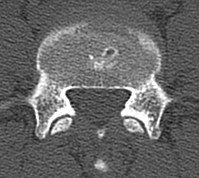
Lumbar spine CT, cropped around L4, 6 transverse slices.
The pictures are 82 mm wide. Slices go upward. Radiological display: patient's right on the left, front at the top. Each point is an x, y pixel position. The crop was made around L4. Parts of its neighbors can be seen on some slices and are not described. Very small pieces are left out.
Image 1, axial, parts of L4: right inferior articular process of L4 at (62, 124); left inferior articular process of L4 at (131, 125); spinous process of L4 at (101, 164).
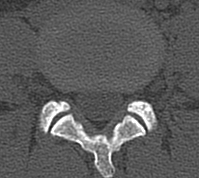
Image 2, axial, parts of L4: right lamina of L4 at (76, 132); left lamina of L4 at (120, 133); right inferior articular process of L4 at (66, 121); left inferior articular process of L4 at (129, 121); spinous process of L4 at (103, 163).
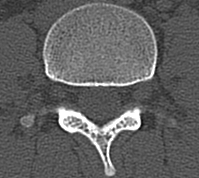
Image 3, axial, parts of L4: vertebral body of L4 at (98, 44); right lamina of L4 at (69, 120); left lamina of L4 at (130, 120); spinous process of L4 at (109, 169).
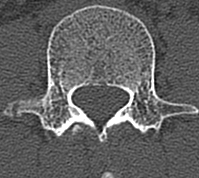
Image 4, axial, parts of L4: vertebral body of L4 at (95, 46); right pedicle of L4 at (55, 96); left pedicle of L4 at (145, 95); right transverse process of L4 at (17, 108); left transverse process of L4 at (166, 109); right superior articular process of L4 at (69, 116); right lamina and pars region of L4 at (48, 114); left lamina and pars region of L4 at (143, 117).
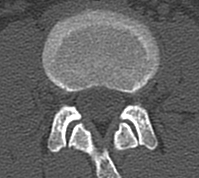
Image 5, axial, parts of L4: vertebral body of L4 at (96, 48); right superior articular process of L4 at (67, 114); left superior articular process of L4 at (137, 115).
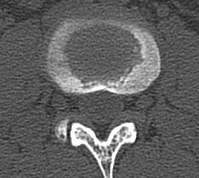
Image 6, axial, parts of L4: right superior articular process of L4 at (61, 128).
On image 4 the right pedicle is about 11 mm wide and the left pedicle about 11 mm. The interpedicular distance on image 4 is about 23 mm. Midline anteroposterior diameter of the bony canal: about 15 mm. The vertebral body measures about 47 mm across at its waist and 34 mm from front to back.